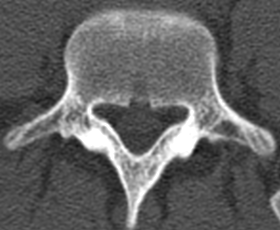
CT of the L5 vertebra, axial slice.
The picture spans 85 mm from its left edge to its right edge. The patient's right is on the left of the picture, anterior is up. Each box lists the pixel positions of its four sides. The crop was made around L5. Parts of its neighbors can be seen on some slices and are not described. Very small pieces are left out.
{"vertebral body of L5": "box left=63, top=5, right=227, bottom=109", "right pedicle of L5": "box left=57, top=93, right=98, bottom=114", "left pedicle of L5": "box left=187, top=101, right=235, bottom=116", "right transverse process of L5": "box left=3, top=102, right=63, bottom=153", "left transverse process of L5": "box left=227, top=111, right=277, bottom=159", "right lamina and pars region of L5": "box left=59, top=114, right=139, bottom=182", "left lamina and pars region of L5": "box left=137, top=115, right=231, bottom=180", "spinous process of L5": "box left=120, top=179, right=161, bottom=229"}
Parts of L5 on this slice: the vertebral body, both pedicles, both transverse processes, both laminae with the pars regions and the spinous process.